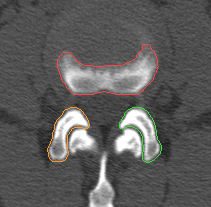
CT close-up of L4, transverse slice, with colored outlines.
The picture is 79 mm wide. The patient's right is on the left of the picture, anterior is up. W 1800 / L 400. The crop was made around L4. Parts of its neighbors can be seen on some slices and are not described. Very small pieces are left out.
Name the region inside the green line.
The left superior articular process of L4.
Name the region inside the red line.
The vertebral body of L4.
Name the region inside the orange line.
The right superior articular process of L4.